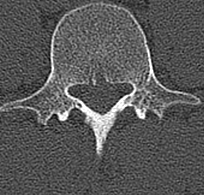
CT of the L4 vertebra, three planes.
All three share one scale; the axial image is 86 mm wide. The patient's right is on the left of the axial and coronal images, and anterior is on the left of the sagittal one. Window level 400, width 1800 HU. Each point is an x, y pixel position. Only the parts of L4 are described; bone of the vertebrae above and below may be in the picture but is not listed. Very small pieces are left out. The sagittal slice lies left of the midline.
Image 1, axial, parts of L4: vertebral body of L4 at (96, 42); right pedicle of L4 at (52, 87); left pedicle of L4 at (148, 84); right transverse process of L4 at (32, 102); left transverse process of L4 at (169, 97); right lamina and pars region of L4 at (61, 106); left lamina and pars region of L4 at (141, 104); spinous process of L4 at (100, 138).
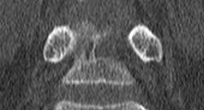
Image 2, coronal, parts of L4: vertebral body of L4 at (95, 69); right pedicle of L4 at (57, 43); left pedicle of L4 at (146, 45).
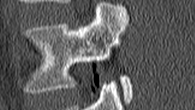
Image 3, sagittal, parts of L4: vertebral body of L4 at (54, 43); left pedicle of L4 at (83, 49); left superior articular process of L4 at (112, 18); left lamina and pars region of L4 at (104, 42); left inferior articular process of L4 at (126, 85).
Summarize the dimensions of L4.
On image 1 the right pedicle is about 10 mm wide and the left pedicle about 12 mm. The interpedicular distance on image 1 is about 26 mm. The bony canal measures about 12 mm from front to back in the midline.